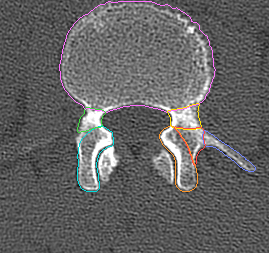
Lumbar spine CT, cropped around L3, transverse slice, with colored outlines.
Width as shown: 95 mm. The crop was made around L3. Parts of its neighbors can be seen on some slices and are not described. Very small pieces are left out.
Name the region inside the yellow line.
The left pedicle of L3.
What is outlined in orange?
The left superior articular process of L3.
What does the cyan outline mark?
The right superior articular process of L3.
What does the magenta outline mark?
The vertebral body of L3.
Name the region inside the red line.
The left lamina and pars region of L3.
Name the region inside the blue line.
The left transverse process of L3.
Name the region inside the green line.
The right pedicle of L3.